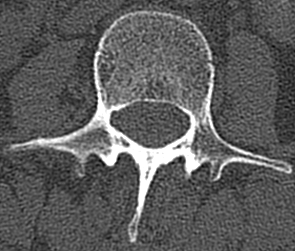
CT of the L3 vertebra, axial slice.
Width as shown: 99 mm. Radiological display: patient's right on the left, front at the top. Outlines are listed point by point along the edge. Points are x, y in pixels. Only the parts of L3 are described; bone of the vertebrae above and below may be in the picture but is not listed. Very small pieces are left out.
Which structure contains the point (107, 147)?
The right lamina and pars region of L3.
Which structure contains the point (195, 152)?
The left lamina and pars region of L3.
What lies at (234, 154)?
The left transverse process of L3.
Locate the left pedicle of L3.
Outline (207, 111) (212, 112) (216, 129) (222, 140) (182, 138) (189, 126) (188, 115) (198, 115).
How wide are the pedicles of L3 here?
Widths on this slice: right pedicle about 7 mm, left pedicle about 8 mm.